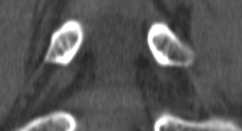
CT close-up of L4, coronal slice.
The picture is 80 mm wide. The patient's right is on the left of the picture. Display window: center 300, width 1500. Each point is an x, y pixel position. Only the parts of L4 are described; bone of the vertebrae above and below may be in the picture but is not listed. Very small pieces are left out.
Findings: Of L4, the slice shows both pedicles. Widths on this slice: right pedicle about 11 mm, left pedicle about 11 mm. The interpedicular distance on this slice is about 22 mm.
Right pedicle of L4: (66, 41).
Left pedicle of L4: (166, 48).